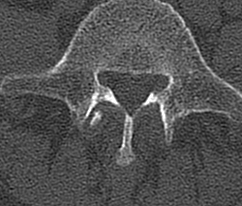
Lumbar spine CT, cropped around L4, 7 transverse slices.
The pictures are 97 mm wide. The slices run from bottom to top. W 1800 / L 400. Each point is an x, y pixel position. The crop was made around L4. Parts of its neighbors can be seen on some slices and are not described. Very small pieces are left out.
Image 1, axial, parts of L4: right inferior articular process of L4 at (97, 117).
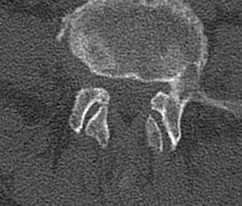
Image 2, axial, parts of L4: right lamina of L4 at (102, 136); left lamina of L4 at (150, 142); right inferior articular process of L4 at (96, 119); left inferior articular process of L4 at (152, 123).
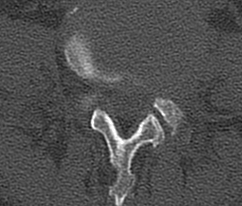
Image 3, axial, parts of L4: vertebral body of L4 at (77, 55); right lamina of L4 at (101, 122); left lamina of L4 at (145, 133); left inferior articular process of L4 at (158, 127); spinous process of L4 at (121, 159).
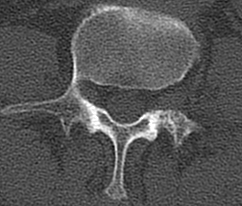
Image 4, axial, parts of L4: vertebral body of L4 at (129, 48); right pedicle of L4 at (73, 95); right transverse process of L4 at (53, 107); left transverse process of L4 at (190, 125); right lamina and pars region of L4 at (95, 119); left lamina and pars region of L4 at (147, 126); spinous process of L4 at (115, 190).
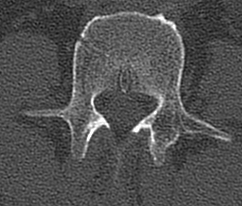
Image 5, axial, parts of L4: vertebral body of L4 at (129, 51); right pedicle of L4 at (80, 100); left pedicle of L4 at (171, 104); right transverse process of L4 at (61, 112); left transverse process of L4 at (189, 125); right superior articular process of L4 at (80, 141); left superior articular process of L4 at (158, 148); right lamina and pars region of L4 at (91, 119); left lamina and pars region of L4 at (167, 127); spinous process of L4 at (118, 163).
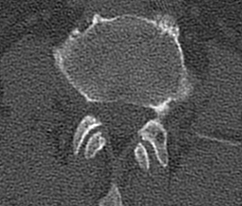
Image 6, axial, parts of L4: vertebral body of L4 at (129, 58); left pedicle of L4 at (162, 109); left transverse process of L4 at (212, 138); right superior articular process of L4 at (88, 123); left superior articular process of L4 at (153, 131).
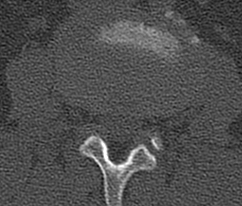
Image 7, axial, parts of L4: vertebral body of L4 at (136, 37); left superior articular process of L4 at (155, 140).
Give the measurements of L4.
- Widths on image 5: right pedicle about 10 mm, left pedicle about 10 mm.
- The interpedicular distance on image 5 is about 25 mm.
- The bony canal measures about 13 mm from front to back in the midline.
- The vertebral body measures about 46 mm across at its waist and 33 mm from front to back.